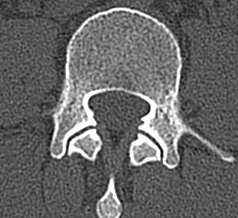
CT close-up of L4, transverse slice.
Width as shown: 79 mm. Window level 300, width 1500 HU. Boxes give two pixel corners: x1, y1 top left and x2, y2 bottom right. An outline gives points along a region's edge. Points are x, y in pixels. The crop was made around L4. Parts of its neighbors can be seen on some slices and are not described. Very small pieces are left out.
The slice cuts L4 through the vertebral body, both pedicles, the left transverse process, both superior articular processes and both laminae with the pars regions. Width of the right pedicle on this slice: about 10 mm.
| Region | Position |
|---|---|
| vertebral body of L4 | box x1=64 y1=6 x2=183 y2=102 |
| right pedicle of L4 | box x1=57 y1=81 x2=92 y2=108 |
| left pedicle of L4 | box x1=148 y1=97 x2=181 y2=118 |
| left transverse process of L4 | outline 189,128 192,128 202,137 207,138 226,151 228,151 235,157 235,160 232,162 228,162 220,159 208,149 205,145 202,144 195,136 192,135 |
| right superior articular process of L4 | box x1=47 y1=106 x2=96 y2=159 |
| left superior articular process of L4 | box x1=139 y1=113 x2=181 y2=169 |
| right lamina and pars region of L4 | outline 74,107 84,107 77,109 61,117 55,123 53,122 51,112 54,108 |
| left lamina and pars region of L4 | outline 155,114 170,118 181,118 188,125 191,134 187,134 178,140 173,130 |